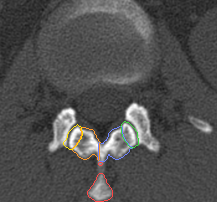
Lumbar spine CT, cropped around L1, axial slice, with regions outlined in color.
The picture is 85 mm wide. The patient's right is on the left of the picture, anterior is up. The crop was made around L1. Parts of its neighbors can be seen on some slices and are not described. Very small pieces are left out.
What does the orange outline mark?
The right lamina of L1.
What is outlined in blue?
The left lamina of L1.
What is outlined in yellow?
The right inferior articular process of L1.
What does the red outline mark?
The spinous process of L1.
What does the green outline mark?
The left inferior articular process of L1.